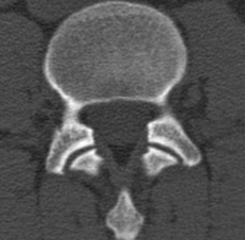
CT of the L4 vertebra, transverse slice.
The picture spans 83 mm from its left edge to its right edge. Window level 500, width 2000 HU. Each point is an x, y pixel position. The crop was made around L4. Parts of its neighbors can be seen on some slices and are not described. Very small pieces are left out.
Parts of L4 on this slice: the vertebral body, both pedicles and both superior articular processes. Width of the right pedicle on this slice: about 6 mm.
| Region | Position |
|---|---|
| vertebral body of L4 | (111, 51) |
| right pedicle of L4 | (72, 108) |
| left pedicle of L4 | (165, 110) |
| right superior articular process of L4 | (72, 138) |
| left superior articular process of L4 | (163, 131) |